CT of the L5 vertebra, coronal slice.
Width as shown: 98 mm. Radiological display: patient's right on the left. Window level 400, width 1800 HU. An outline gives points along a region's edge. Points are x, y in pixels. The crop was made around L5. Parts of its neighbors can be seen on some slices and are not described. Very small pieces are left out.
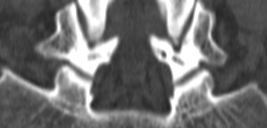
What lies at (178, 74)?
The left inferior articular process of L5.
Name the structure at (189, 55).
The left lamina and pars region of L5.
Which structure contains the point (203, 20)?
The left superior articular process of L5.
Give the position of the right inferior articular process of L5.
Outline (76, 64) (80, 64) (87, 70) (92, 70) (95, 74) (95, 78) (83, 75) (82, 72) (74, 65).
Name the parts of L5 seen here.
Both superior articular processes, both laminae with the pars regions and both inferior articular processes.